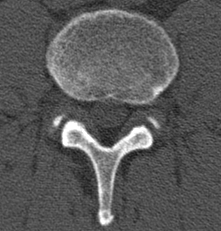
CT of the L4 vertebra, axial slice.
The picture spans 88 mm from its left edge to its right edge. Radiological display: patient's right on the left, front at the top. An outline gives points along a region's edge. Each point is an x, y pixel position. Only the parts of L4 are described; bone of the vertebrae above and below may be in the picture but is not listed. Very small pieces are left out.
{"vertebral body of L4": "outline 98,8 140,12 157,20 176,43 180,72 150,105 71,100 48,75 44,52 55,33 79,13", "right lamina of L4": "outline 69,120 84,123 98,141 108,147 107,161 91,162 81,151 67,149 61,145 59,141 61,128", "left lamina of L4": "outline 140,124 145,124 153,132 155,138 153,146 149,150 138,150 130,153 120,163 107,161 108,147 127,134 132,127", "spinous process of L4": "outline 93,161 115,161 119,163 112,207 115,219 109,228 100,226 96,217 98,207 97,182 93,170"}
Of L4, the slice shows the vertebral body, both laminae and the spinous process.